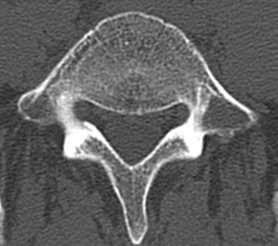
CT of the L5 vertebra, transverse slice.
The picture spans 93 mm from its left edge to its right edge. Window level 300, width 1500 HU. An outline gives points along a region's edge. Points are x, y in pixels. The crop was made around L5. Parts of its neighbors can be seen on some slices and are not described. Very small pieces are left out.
Of L5, the slice shows the vertebral body, both pedicles, both transverse processes, both laminae with the pars regions and the spinous process.
Vertebral body of L5: outline 127,8 178,25 225,84 169,112 126,119 44,77 95,22.
Right pedicle of L5: outline 45,77 79,98 74,107 76,116 35,115 31,90.
Left pedicle of L5: outline 222,84 231,94 226,107 226,119 229,124 182,124 188,117 188,111 182,103.
The right transverse process of L5 is at outline 30,90 33,90 35,115 23,118 16,109 17,101.
Position of the left transverse process of L5: outline 231,95 257,113 259,120 255,125 242,128 231,126 227,122 226,106.
Right lamina and pars region of L5: outline 33,115 77,116 94,124 118,153 133,164 133,182 111,182 98,165 67,160 63,153 61,124 42,125 26,119.
The left lamina and pars region of L5 is at outline 180,123 186,125 230,124 248,129 232,138 227,144 223,144 216,135 209,134 205,137 203,148 197,159 170,162 159,171 152,182 133,182 133,164 145,157 171,127.
Spinous process of L5: outline 110,182 154,182 147,202 150,230 141,245 128,242 122,205.